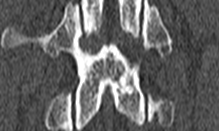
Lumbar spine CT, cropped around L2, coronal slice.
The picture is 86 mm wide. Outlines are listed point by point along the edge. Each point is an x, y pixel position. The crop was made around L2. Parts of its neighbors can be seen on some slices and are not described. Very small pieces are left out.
Position of the right transverse process of L2: outline (11, 27) (19, 29) (28, 37) (45, 36) (44, 50) (37, 46) (2, 47) (1, 35) (4, 30).
Left transverse process of L2: outline (208, 47) (214, 47) (218, 53) (218, 58) (210, 65) (207, 65) (204, 58) (204, 52).
Right superior articular process of L2: outline (67, 2) (79, 4) (80, 7) (82, 24) (82, 38) (80, 40) (70, 40) (64, 37) (58, 27).
Left superior articular process of L2: outline (144, 0) (159, 8) (165, 25) (163, 35) (151, 45) (143, 45) (141, 38).
Position of the right lamina and pars region of L2: outline (57, 27) (65, 37) (81, 39) (82, 47) (92, 53) (97, 53) (104, 44) (109, 45) (109, 89) (105, 92) (99, 112) (89, 120) (86, 100) (76, 91) (77, 73) (72, 57) (64, 53) (58, 58) (50, 58) (44, 53) (45, 35).
Left lamina and pars region of L2, in 2 parts: outline (110, 42) (115, 42) (132, 63) (141, 63) (143, 91) (137, 97) (133, 120) (117, 111) (109, 90); outline (166, 27) (174, 42) (173, 52) (161, 58) (155, 50) (144, 51) (143, 45) (150, 45) (158, 40).
Right inferior articular process of L2: outline (76, 91) (86, 99) (89, 116) (88, 124) (82, 129) (77, 129) (75, 124) (74, 95).
Position of the left inferior articular process of L2: outline (143, 91) (147, 102) (147, 117) (144, 124) (138, 126) (133, 121) (134, 107) (137, 96).
- Of L2, the slice shows both transverse processes, both superior articular processes, both laminae with the pars regions and both inferior articular processes.